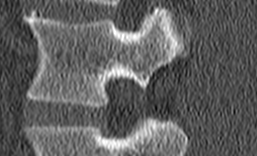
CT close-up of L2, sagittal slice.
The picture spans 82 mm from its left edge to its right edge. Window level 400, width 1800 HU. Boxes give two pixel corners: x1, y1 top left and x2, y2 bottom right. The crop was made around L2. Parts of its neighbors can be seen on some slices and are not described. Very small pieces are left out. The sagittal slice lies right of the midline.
The vertebral body of L2 is at box x1=22 y1=12 x2=119 y2=109.
Position of the right pedicle of L2: box x1=110 y1=29 x2=140 y2=81.
The right superior articular process of L2 is at box x1=139 y1=6 x2=190 y2=64.
Right lamina and pars region of L2: box x1=136 y1=31 x2=169 y2=89.
Findings: Of L2, the slice shows the vertebral body, the right pedicle, the right superior articular process and the right lamina and pars region.